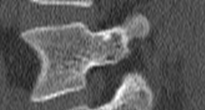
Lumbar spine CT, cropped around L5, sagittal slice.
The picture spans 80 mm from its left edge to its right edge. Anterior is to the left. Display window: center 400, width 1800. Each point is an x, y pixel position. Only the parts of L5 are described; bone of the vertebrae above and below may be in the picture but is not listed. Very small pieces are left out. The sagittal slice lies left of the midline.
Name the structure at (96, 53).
The left pedicle of L5.
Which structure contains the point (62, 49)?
The vertebral body of L5.
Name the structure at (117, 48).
The left lamina and pars region of L5.
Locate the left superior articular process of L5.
(137, 24).
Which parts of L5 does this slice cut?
The vertebral body, the left pedicle, the left superior articular process and the left lamina and pars region.